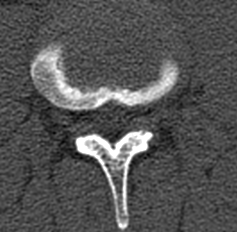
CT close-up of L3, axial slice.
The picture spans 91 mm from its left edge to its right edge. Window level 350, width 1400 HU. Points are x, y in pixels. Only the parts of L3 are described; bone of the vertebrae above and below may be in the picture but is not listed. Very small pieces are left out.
Parts of L3 on this slice: the vertebral body, both laminae and the spinous process.
{"vertebral body of L3": "(47, 73)", "right lamina of L3": "(96, 146)", "left lamina of L3": "(136, 142)", "spinous process of L3": "(117, 174)"}